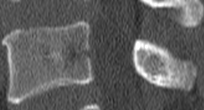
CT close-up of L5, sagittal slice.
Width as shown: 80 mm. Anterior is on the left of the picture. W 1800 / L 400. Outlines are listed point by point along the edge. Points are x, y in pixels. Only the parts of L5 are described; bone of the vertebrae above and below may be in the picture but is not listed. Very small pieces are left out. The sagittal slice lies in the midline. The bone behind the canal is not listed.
The slice cuts L5 through the vertebral body. Body height: about 29 mm anterior, 24 mm central, 26 mm posterior. The bony canal measures about 16 mm from front to back in the midline.
The vertebral body of L5 is at outline 81,19 89,19 92,25 94,81 87,86 55,88 22,104 10,104 6,98 9,76 5,47 0,45 6,32 70,25.